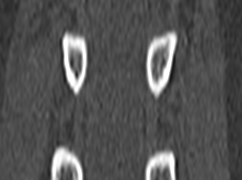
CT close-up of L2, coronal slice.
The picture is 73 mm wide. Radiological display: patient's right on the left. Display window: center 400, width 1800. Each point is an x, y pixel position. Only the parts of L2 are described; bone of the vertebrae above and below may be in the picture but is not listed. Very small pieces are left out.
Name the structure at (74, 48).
The right pedicle of L2.
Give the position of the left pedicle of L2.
(160, 54).
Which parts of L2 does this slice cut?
Both pedicles.
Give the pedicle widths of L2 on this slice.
On this slice the right pedicle is about 7 mm wide and the left pedicle about 9 mm.